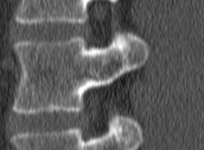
Lumbar spine CT, cropped around L3, sagittal slice.
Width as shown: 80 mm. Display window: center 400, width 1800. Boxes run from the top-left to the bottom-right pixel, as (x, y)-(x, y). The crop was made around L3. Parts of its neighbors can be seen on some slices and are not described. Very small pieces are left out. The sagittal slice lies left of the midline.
Parts of L3 on this slice: the vertebral body, the left pedicle, the left superior articular process and the left lamina and pars region.
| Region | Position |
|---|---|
| vertebral body of L3 | box (11, 36)-(86, 114) |
| left pedicle of L3 | box (81, 47)-(105, 91) |
| left superior articular process of L3 | box (110, 31)-(150, 69) |
| left lamina and pars region of L3 | box (104, 44)-(134, 86) |